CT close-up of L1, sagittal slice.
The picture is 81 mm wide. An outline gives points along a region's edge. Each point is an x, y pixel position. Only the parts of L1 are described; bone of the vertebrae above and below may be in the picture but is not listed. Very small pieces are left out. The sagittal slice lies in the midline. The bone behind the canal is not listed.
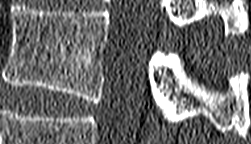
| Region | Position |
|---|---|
| vertebral body of L1 | outline 12,4 53,12 110,11 105,87 99,103 2,80 12,44 |
The slice cuts L1 through the vertebral body.